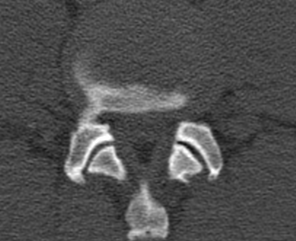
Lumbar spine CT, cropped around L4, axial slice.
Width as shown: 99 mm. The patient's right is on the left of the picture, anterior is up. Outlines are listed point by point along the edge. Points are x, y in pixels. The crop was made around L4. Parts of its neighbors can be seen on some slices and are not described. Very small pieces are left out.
Right lamina of L4: outline 115,153 121,157 128,169 128,178 121,182 123,184 119,184 111,176 103,176 99,172 104,170 112,162.
Left lamina of L4: outline 169,153 183,170 192,175 191,185 167,179.
The right inferior articular process of L4 is at outline 105,146 117,148 112,163 99,173 86,173 89,161.
Left inferior articular process of L4: outline 173,144 182,144 195,154 202,166 201,173 188,175 183,171 170,154.
The spinous process of L4 is at outline 123,183 151,183 152,192 170,214 168,240 126,240 128,227 123,214 133,192.
The slice cuts L4 through both laminae, both inferior articular processes and the spinous process.